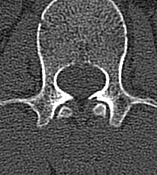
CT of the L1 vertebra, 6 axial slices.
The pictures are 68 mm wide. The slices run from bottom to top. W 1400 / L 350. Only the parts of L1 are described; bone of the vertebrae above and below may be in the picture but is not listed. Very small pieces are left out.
Image 1, axial, parts of L1: both inferior articular processes.
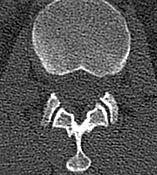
Image 2, axial, parts of L1: both laminae, both inferior articular processes and the spinous process.
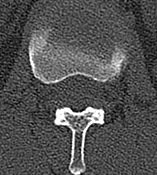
Image 3, axial, parts of L1: the vertebral body, both laminae and the spinous process.
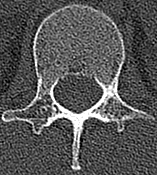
Image 4, axial, parts of L1: the vertebral body, both pedicles, both transverse processes, both laminae with the pars regions and the spinous process.
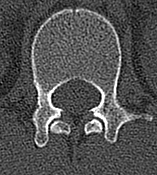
Image 5, axial, parts of L1: the vertebral body, both pedicles, the left transverse process, both superior articular processes and both laminae with the pars regions.
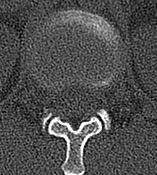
Image 6, axial, parts of L1: the vertebral body and both superior articular processes.
Summary: Widths on image 4: right pedicle about 8 mm, left pedicle about 7 mm. The interpedicular distance on image 4 is about 21 mm. Midline anteroposterior diameter of the bony canal: about 15 mm. The body is about 39 mm wide and 30 mm deep at mid-height.